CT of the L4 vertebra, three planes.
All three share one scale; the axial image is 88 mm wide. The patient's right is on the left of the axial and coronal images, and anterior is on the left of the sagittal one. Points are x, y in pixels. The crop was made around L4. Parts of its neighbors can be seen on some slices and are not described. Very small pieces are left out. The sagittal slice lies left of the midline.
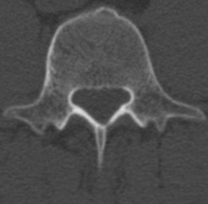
Image 1, axial, parts of L4: vertebral body of L4 at (102, 49); right pedicle of L4 at (48, 94); left pedicle of L4 at (153, 92); right transverse process of L4 at (24, 113); left transverse process of L4 at (178, 109); right lamina and pars region of L4 at (58, 115); left lamina and pars region of L4 at (142, 114); spinous process of L4 at (100, 138).
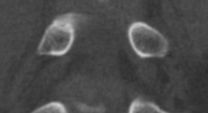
Image 2, coronal, parts of L4: vertebral body of L4 at (68, 21); right pedicle of L4 at (52, 44); left pedicle of L4 at (146, 41).
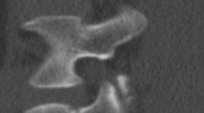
Image 3, sagittal, parts of L4: vertebral body of L4 at (63, 35); left pedicle of L4 at (94, 48); left superior articular process of L4 at (127, 22); left lamina and pars region of L4 at (112, 40); left inferior articular process of L4 at (122, 85).
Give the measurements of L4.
Summary: On image 1 the right pedicle is about 14 mm wide and the left pedicle about 15 mm. On image 1 the pedicles lie about 23 mm apart. Midline anteroposterior diameter of the bony canal: about 12 mm.